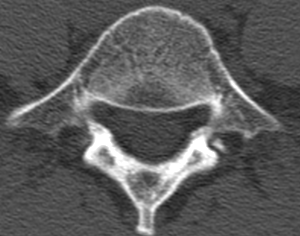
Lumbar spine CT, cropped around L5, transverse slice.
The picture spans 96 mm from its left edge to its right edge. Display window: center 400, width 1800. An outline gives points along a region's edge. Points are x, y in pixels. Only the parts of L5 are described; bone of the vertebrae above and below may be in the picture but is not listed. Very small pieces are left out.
- Parts of L5 on this slice: the vertebral body, both pedicles, both transverse processes, both laminae with the pars regions and the spinous process.
Vertebral body of L5: outline 149,3 197,18 241,85 175,113 125,112 58,85 115,17.
Right pedicle of L5: outline 59,85 100,103 97,117 52,117 50,106 44,104 47,100 43,98.
The left pedicle of L5 is at outline 236,85 240,85 252,102 242,103 237,117 208,117 208,109 203,106.
Position of the right transverse process of L5: outline 41,98 47,99 44,103 50,105 52,117 48,134 41,135 32,128 3,127 7,116 15,108.
Left transverse process of L5: outline 253,101 274,114 286,127 264,134 251,134 246,131 239,124 237,111 241,103.
Position of the right lamina and pars region of L5: outline 52,117 96,117 103,126 110,127 127,152 149,162 147,190 120,190 109,176 84,164 83,151 92,139 84,129 64,129 56,141 50,141 44,134 48,133.
The left lamina and pars region of L5 is at outline 208,117 238,117 239,123 247,131 258,134 257,139 247,146 236,132 211,135 208,144 219,155 217,167 208,172 194,173 176,190 147,190 149,162 158,164 168,159 185,143 190,132 201,126.
Spinous process of L5: outline 121,190 175,190 170,201 158,209 156,235 135,232 137,212.